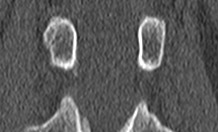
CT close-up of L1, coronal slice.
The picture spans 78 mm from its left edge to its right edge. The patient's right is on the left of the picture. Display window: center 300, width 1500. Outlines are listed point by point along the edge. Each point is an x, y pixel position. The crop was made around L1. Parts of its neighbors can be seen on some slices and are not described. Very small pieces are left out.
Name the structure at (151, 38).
The left pedicle of L1.
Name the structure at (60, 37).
The right pedicle of L1.
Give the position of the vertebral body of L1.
Outline 144,16 159,18 165,24 152,22 149,24 143,23 139,26.
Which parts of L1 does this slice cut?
The vertebral body and both pedicles.
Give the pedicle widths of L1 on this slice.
On this slice the right pedicle is about 12 mm wide and the left pedicle about 10 mm.